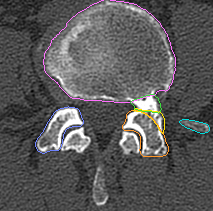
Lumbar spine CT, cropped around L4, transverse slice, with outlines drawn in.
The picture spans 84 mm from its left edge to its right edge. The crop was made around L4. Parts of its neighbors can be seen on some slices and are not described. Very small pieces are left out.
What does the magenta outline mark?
The vertebral body of L4.
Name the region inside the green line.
The left pedicle of L4.
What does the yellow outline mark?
The left lamina and pars region of L4.
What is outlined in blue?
The right superior articular process of L4.
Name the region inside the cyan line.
The left transverse process of L4.
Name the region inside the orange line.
The left superior articular process of L4.